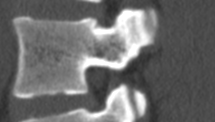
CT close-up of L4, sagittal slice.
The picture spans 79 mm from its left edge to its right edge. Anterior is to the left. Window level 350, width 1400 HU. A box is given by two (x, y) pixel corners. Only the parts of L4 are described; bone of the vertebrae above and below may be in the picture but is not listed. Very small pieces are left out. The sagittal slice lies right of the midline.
- Parts of L4 on this slice: the vertebral body, the right pedicle, the right superior articular process, the right lamina and pars region and the right inferior articular process.
Vertebral body of L4: box (11, 16)-(100, 99).
Position of the right pedicle of L4: box (89, 26)-(115, 69).
Position of the right superior articular process of L4: box (112, 8)-(155, 48).
The right lamina and pars region of L4 is at box (113, 32)-(141, 70).
Position of the right inferior articular process of L4: box (133, 90)-(147, 118).